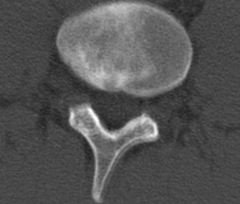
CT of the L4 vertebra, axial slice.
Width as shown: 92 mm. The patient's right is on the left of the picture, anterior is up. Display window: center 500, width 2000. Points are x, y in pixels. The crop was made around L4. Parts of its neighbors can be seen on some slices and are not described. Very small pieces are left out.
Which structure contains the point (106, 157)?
The spinous process of L4.
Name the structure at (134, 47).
The vertebral body of L4.
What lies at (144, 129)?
The left lamina of L4.
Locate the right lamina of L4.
(82, 118).